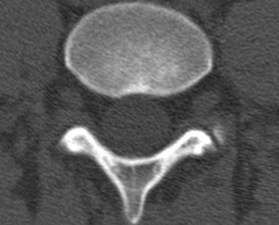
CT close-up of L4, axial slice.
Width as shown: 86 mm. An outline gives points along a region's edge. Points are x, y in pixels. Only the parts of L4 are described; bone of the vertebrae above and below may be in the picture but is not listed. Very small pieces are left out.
Of L4, the slice shows the vertebral body, both laminae and the spinous process.
The vertebral body of L4 is at outline 127,0 187,14 213,43 213,71 166,98 112,100 82,86 63,67 65,37 94,8.
Right lamina of L4: outline 75,125 88,127 116,154 134,157 134,178 109,178 87,155 65,153 59,147 59,140 66,130.
The left lamina of L4 is at outline 190,128 205,130 210,135 210,150 201,157 183,159 163,178 134,178 134,157 158,152.
The spinous process of L4 is at outline 137,177 162,178 149,193 140,222 130,224 124,219 121,198 110,178.